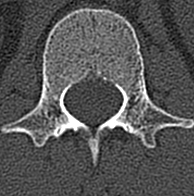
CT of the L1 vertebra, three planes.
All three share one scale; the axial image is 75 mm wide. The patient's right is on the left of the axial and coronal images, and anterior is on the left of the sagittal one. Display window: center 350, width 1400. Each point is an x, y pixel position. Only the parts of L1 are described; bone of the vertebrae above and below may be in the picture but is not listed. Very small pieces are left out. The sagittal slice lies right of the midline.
Image 1, axial, parts of L1: vertebral body of L1 at (86, 43); right pedicle of L1 at (48, 100); left pedicle of L1 at (135, 98); right transverse process of L1 at (21, 125); left transverse process of L1 at (168, 120); right superior articular process of L1 at (40, 141); left superior articular process of L1 at (145, 141); right lamina and pars region of L1 at (56, 122); left lamina and pars region of L1 at (146, 121); spinous process of L1 at (94, 146).
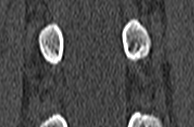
Image 2, coronal, parts of L1: right pedicle of L1 at (50, 39); left pedicle of L1 at (136, 40).
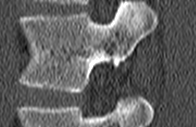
Image 3, sagittal, parts of L1: vertebral body of L1 at (60, 52); right pedicle of L1 at (101, 36); right superior articular process of L1 at (134, 20); right lamina and pars region of L1 at (120, 50).
Summary: Widths on image 1: right pedicle about 9 mm, left pedicle about 10 mm. On image 1 the pedicles lie about 22 mm apart. Midline anteroposterior diameter of the bony canal: about 17 mm.